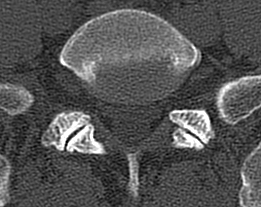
Lumbar spine CT, cropped around L5, transverse slice.
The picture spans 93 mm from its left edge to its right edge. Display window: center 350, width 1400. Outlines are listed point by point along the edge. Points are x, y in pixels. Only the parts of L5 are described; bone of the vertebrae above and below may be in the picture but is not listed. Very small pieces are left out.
Parts of L5 on this slice: the vertebral body, the right lamina, both inferior articular processes and the spinous process.
Vertebral body of L5: outline 123,8 140,9 172,24 201,52 201,62 182,73 167,71 160,61 104,66 93,86 57,63 64,42 79,25 101,12.
Position of the right lamina of L5: outline 94,138 107,146 109,153 105,155 91,154 90,149.
Position of the right inferior articular process of L5: outline 87,124 95,128 91,154 68,153 66,150 68,140.
Left inferior articular process of L5: outline 173,126 191,133 206,149 175,149 169,134.
Position of the spinous process of L5: outline 135,159 140,165 140,191 138,195 132,196 126,190 126,182 129,169 128,162.